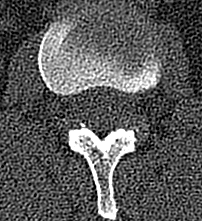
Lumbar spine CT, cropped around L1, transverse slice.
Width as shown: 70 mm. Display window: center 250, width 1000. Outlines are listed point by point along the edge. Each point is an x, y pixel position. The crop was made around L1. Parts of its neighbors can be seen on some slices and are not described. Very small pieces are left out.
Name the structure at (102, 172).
The spinous process of L1.
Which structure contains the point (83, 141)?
The right lamina of L1.
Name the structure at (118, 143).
The left lamina of L1.
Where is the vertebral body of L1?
Outline (74, 14) (84, 14) (84, 38) (112, 47) (131, 64) (151, 45) (161, 65) (157, 85) (135, 93) (105, 87) (66, 96) (49, 91) (37, 67) (40, 39) (59, 17).